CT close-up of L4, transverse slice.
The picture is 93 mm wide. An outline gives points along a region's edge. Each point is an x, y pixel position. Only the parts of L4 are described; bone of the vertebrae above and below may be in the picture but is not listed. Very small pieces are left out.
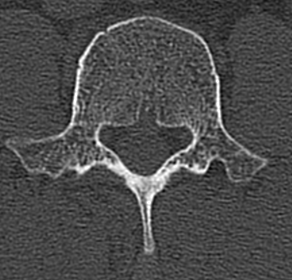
The slice cuts L4 through the vertebral body, both pedicles, both transverse processes, both laminae with the pars regions and the spinous process. On this slice the right pedicle is about 11 mm wide.
Vertebral body of L4: outline (137, 14) (166, 16) (207, 41) (223, 80) (224, 116) (169, 131) (101, 129) (70, 112) (74, 68) (90, 39).
Right pedicle of L4: outline (71, 112) (103, 128) (100, 135) (104, 144) (102, 146) (57, 144) (55, 135) (69, 123).
Left pedicle of L4: outline (218, 116) (223, 116) (227, 130) (243, 144) (242, 151) (230, 147) (186, 147) (192, 137) (189, 131) (191, 128) (200, 127).
The right transverse process of L4 is at outline (55, 135) (57, 145) (42, 163) (32, 167) (23, 166) (6, 143) (15, 136) (36, 139).
Position of the left transverse process of L4: outline (243, 145) (267, 159) (267, 165) (254, 177) (243, 162).
Right lamina and pars region of L4: outline (57, 144) (105, 144) (132, 170) (146, 175) (146, 197) (135, 197) (121, 178) (103, 167) (82, 177) (68, 172) (59, 180) (29, 176) (24, 166) (38, 165).
The left lamina and pars region of L4 is at outline (184, 147) (237, 148) (242, 151) (243, 161) (254, 178) (249, 184) (231, 184) (223, 165) (216, 161) (205, 176) (194, 176) (182, 170) (160, 194) (146, 197) (146, 175) (152, 173) (174, 151).
Position of the spinous process of L4: outline (136, 197) (155, 197) (153, 227) (157, 249) (153, 257) (145, 257) (142, 254) (142, 223).